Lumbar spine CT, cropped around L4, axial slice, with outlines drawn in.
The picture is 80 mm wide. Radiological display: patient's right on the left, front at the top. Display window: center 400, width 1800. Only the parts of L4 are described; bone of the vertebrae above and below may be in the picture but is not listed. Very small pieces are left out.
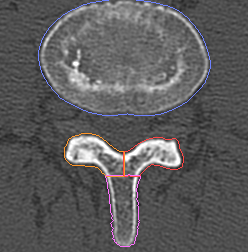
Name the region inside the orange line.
The right lamina of L4.
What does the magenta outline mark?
The spinous process of L4.
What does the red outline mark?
The left lamina of L4.
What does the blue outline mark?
The vertebral body of L4.